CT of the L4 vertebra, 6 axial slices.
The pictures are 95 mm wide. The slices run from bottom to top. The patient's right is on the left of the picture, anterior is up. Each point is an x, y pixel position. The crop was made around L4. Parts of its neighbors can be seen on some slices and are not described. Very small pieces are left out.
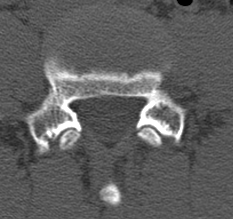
Image 1, axial, parts of L4: right inferior articular process of L4 at (69, 139); left inferior articular process of L4 at (148, 135); spinous process of L4 at (110, 193).
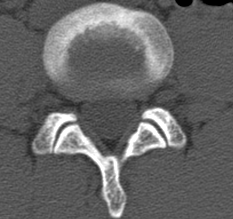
Image 2, axial, parts of L4: vertebral body of L4 at (105, 20); right lamina of L4 at (84, 145); left lamina of L4 at (136, 145); right inferior articular process of L4 at (66, 140); left inferior articular process of L4 at (149, 131); spinous process of L4 at (113, 193).
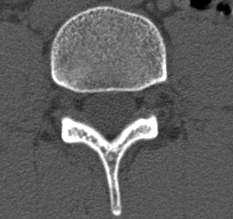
Image 3, axial, parts of L4: vertebral body of L4 at (104, 49); right lamina of L4 at (73, 132); left lamina of L4 at (144, 128); spinous process of L4 at (111, 168).
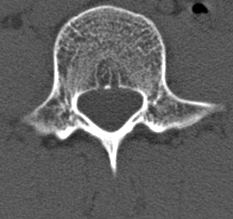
Image 4, axial, parts of L4: vertebral body of L4 at (104, 46); right pedicle of L4 at (60, 97); left pedicle of L4 at (161, 95); right transverse process of L4 at (31, 119); left transverse process of L4 at (193, 110); right lamina and pars region of L4 at (61, 123); left lamina and pars region of L4 at (158, 120); spinous process of L4 at (113, 158).
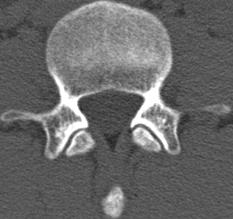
Image 5, axial, parts of L4: vertebral body of L4 at (103, 45); right pedicle of L4 at (67, 100); left pedicle of L4 at (152, 97); right transverse process of L4 at (41, 118); left transverse process of L4 at (220, 109); right superior articular process of L4 at (62, 127); left superior articular process of L4 at (160, 125); right lamina and pars region of L4 at (54, 113); left lamina and pars region of L4 at (171, 113).
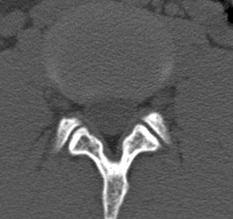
Image 6, axial, parts of L4: right superior articular process of L4 at (66, 125); left superior articular process of L4 at (155, 120).
Summary: Widths on image 4: right pedicle about 12 mm, left pedicle about 12 mm. On image 4 the pedicles lie about 26 mm apart. The bony canal measures about 17 mm from front to back in the midline. The body is about 47 mm wide and 35 mm deep at mid-height.